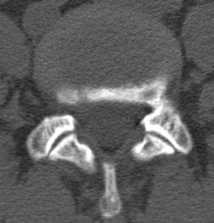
CT of the L4 vertebra, axial slice.
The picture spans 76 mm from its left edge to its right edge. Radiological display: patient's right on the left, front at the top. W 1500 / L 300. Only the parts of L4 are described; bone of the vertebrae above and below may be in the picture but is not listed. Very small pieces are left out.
Of L4, the slice shows both laminae, both inferior articular processes and the spinous process.